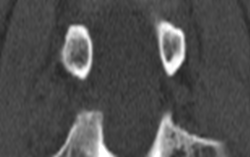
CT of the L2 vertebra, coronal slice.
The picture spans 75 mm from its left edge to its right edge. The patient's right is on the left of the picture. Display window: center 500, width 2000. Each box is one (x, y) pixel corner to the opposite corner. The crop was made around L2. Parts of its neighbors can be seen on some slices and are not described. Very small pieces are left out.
Right pedicle of L2: box (59, 25) to (94, 81).
Position of the left pedicle of L2: box (156, 21) to (187, 75).
Findings: The slice cuts L2 through both pedicles. The interpedicular distance on this slice is about 20 mm.